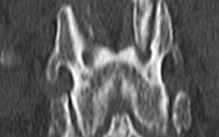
CT of the L4 vertebra, coronal slice.
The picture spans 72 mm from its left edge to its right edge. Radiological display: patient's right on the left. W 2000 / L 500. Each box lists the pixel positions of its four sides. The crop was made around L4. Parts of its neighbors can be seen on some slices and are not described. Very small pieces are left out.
The slice cuts L4 through the right transverse process, both superior articular processes, both laminae with the pars regions and both inferior articular processes.
The right transverse process of L4 is at box left=0, top=46, right=18, bottom=66.
The right superior articular process of L4 is at box left=54, top=2, right=96, bottom=55.
The left superior articular process of L4 is at box left=149, top=0, right=177, bottom=54.
Position of the right lamina and pars region of L4: box left=43, top=46, right=116, bottom=121.
Position of the left lamina and pars region of L4: box left=116, top=45, right=167, bottom=136.
Right inferior articular process of L4: box left=70, top=93, right=104, bottom=136.
Position of the left inferior articular process of L4: box left=138, top=92, right=170, bottom=134.